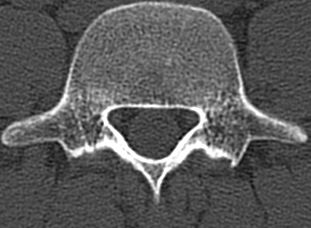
Lumbar spine CT, cropped around L5, transverse slice.
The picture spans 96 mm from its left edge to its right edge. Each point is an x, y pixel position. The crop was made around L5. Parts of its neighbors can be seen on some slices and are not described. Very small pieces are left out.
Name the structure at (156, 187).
The spinous process of L5.
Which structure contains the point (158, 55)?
The vertebral body of L5.
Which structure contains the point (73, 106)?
The right pedicle of L5.
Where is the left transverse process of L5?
(268, 128).
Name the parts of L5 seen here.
The vertebral body, both pedicles, both transverse processes, both laminae with the pars regions and the spinous process.